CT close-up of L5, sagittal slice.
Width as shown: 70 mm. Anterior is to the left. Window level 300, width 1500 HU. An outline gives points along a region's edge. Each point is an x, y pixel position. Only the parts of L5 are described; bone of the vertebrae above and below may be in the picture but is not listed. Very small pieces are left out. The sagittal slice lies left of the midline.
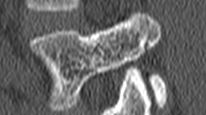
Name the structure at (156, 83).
The left inferior articular process of L5.
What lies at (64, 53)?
The vertebral body of L5.
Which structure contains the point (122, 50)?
The left lamina and pars region of L5.
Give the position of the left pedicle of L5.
Outline (105, 28) (110, 28) (109, 66) (106, 69) (108, 71) (92, 75) (89, 78) (88, 54) (84, 36).